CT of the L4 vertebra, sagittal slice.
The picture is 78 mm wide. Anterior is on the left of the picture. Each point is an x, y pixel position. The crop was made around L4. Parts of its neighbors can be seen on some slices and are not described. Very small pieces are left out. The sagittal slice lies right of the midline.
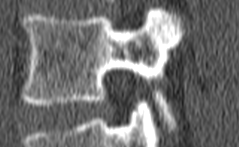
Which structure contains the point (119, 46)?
The right pedicle of L4.
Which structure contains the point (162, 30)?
The right superior articular process of L4.
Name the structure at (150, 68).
The right lamina and pars region of L4.
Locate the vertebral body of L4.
(65, 67).
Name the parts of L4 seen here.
The vertebral body, the right pedicle, the right superior articular process, the right lamina and pars region and the right inferior articular process.